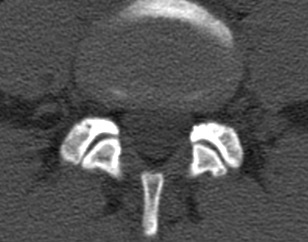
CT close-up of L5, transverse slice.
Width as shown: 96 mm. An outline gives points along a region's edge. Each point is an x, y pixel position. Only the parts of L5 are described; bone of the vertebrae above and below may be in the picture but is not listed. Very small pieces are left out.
Parts of L5 on this slice: both superior articular processes.
The right superior articular process of L5 is at outline (87, 115) (112, 118) (118, 124) (120, 134) (98, 137) (87, 148) (78, 165) (66, 164) (60, 159) (60, 144) (71, 125).
Left superior articular process of L5: outline (193, 123) (227, 124) (238, 131) (245, 155) (243, 167) (229, 168) (210, 143) (190, 143) (188, 135).